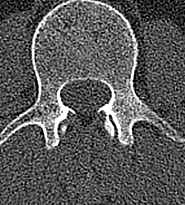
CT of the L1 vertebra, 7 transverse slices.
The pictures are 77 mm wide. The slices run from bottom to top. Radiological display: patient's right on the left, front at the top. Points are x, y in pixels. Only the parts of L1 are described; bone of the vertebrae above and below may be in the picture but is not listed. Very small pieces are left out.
Image 1, axial, parts of L1: left inferior articular process of L1 at (108, 126).
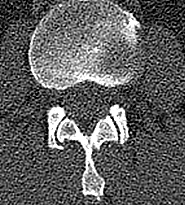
Image 2, axial, parts of L1: right lamina of L1 at (75, 133); left lamina of L1 at (100, 136); right inferior articular process of L1 at (60, 135); left inferior articular process of L1 at (111, 128); spinous process of L1 at (93, 184).
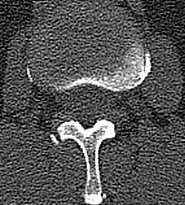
Image 3, axial, parts of L1: vertebral body of L1 at (136, 65); right lamina of L1 at (71, 129); left lamina of L1 at (103, 129); spinous process of L1 at (93, 194).
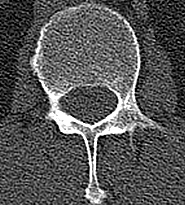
Image 4, axial, parts of L1: vertebral body of L1 at (86, 45); right pedicle of L1 at (54, 101); left pedicle of L1 at (125, 104); left transverse process of L1 at (152, 124); right lamina and pars region of L1 at (67, 124); left lamina and pars region of L1 at (113, 124); spinous process of L1 at (94, 193).
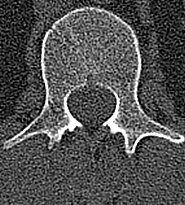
Image 5, axial, parts of L1: vertebral body of L1 at (88, 46); right pedicle of L1 at (51, 102); left pedicle of L1 at (128, 107); right transverse process of L1 at (30, 130); left transverse process of L1 at (155, 129); left superior articular process of L1 at (130, 146); right lamina and pars region of L1 at (52, 123); left lamina and pars region of L1 at (134, 127).
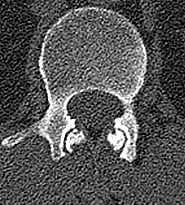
Image 6, axial, parts of L1: vertebral body of L1 at (87, 49); right pedicle of L1 at (52, 105); left pedicle of L1 at (128, 107); right transverse process of L1 at (16, 138); right superior articular process of L1 at (55, 136); left superior articular process of L1 at (123, 124); right lamina and pars region of L1 at (50, 117).
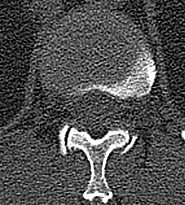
Image 7, axial, parts of L1: right superior articular process of L1 at (63, 130); left superior articular process of L1 at (134, 138).
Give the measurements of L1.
On image 5 the right pedicle is about 10 mm wide and the left pedicle about 10 mm. On image 5 the pedicles lie about 20 mm apart. The vertebral body measures about 43 mm across at its waist and 33 mm from front to back.